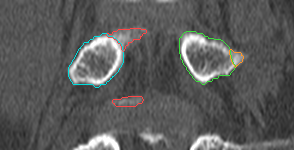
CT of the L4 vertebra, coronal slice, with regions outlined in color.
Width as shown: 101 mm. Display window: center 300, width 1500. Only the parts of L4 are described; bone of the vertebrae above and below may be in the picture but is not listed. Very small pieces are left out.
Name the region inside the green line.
The left pedicle of L4.
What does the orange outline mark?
The left transverse process of L4.
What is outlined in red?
The vertebral body of L4.
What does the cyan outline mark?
The right pedicle of L4.